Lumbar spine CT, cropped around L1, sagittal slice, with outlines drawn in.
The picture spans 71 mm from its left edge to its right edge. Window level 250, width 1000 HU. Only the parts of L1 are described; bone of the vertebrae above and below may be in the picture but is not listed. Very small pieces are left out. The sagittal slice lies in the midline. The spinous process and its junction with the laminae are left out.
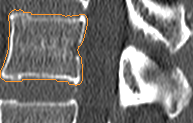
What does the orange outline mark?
The vertebral body of L1.